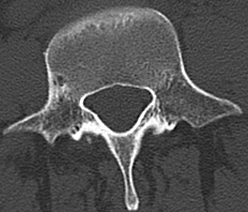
CT of the L5 vertebra, axial slice.
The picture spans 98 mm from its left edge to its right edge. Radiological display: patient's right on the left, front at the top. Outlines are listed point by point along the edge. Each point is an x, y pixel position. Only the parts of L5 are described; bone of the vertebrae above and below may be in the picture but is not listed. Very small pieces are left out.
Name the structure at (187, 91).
The left pedicle of L5.
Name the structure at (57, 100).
The right pedicle of L5.
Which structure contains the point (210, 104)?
The left transverse process of L5.
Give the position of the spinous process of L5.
Outline (117, 160) (135, 160) (132, 174) (139, 196) (138, 211) (127, 210) (124, 199) (125, 184).